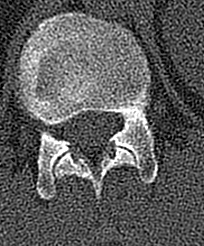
CT of the L1 vertebra, transverse slice.
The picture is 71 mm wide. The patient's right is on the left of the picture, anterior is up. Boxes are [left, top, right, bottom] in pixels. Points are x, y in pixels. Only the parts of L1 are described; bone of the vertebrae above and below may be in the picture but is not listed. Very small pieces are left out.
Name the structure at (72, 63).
The vertebral body of L1.
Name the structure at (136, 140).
The left superior articular process of L1.
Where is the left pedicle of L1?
Box [121, 100, 150, 127].
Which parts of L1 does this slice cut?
The vertebral body, the left pedicle, both superior articular processes and the left lamina and pars region.